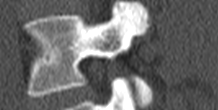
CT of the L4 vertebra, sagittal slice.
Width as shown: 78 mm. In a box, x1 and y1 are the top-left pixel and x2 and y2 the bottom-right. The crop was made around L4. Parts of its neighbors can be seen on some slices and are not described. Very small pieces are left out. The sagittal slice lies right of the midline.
Findings: The slice cuts L4 through the vertebral body, the right pedicle, the right superior articular process, the right lamina and pars region and the right inferior articular process.
The vertebral body of L4 is at box x1=19 y1=14 x2=90 y2=97.
The right pedicle of L4 is at box x1=74 y1=21 x2=108 y2=63.
Right superior articular process of L4: box x1=106 y1=0 x2=152 y2=42.
Right lamina and pars region of L4: box x1=105 y1=27 x2=134 y2=61.
Right inferior articular process of L4: box x1=133 y1=75 x2=153 y2=109.